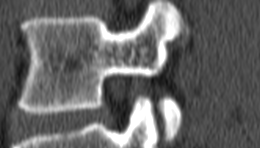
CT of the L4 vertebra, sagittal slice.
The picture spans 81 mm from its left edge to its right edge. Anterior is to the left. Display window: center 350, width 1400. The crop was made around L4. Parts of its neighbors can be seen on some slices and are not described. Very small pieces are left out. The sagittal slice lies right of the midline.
Findings: Parts of L4 on this slice: the vertebral body, the right pedicle, the right superior articular process, the right lamina and pars region and the right inferior articular process.